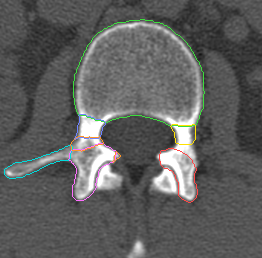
CT close-up of L2, transverse slice, with outlines drawn in.
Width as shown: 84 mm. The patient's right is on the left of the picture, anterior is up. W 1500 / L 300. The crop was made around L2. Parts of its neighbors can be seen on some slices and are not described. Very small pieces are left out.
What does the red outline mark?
The left superior articular process of L2.
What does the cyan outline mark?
The right transverse process of L2.
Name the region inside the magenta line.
The right superior articular process of L2.
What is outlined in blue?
The right pedicle of L2.
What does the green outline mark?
The vertebral body of L2.
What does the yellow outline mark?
The left pedicle of L2.
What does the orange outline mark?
The right lamina and pars region of L2.